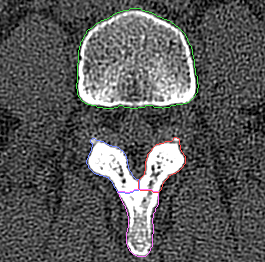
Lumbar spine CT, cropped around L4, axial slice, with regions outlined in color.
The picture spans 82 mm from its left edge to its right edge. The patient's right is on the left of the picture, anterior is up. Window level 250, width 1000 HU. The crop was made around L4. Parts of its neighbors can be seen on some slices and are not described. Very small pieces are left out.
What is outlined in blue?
The right lamina of L4.
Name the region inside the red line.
The left lamina of L4.
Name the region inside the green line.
The vertebral body of L4.
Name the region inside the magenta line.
The spinous process of L4.